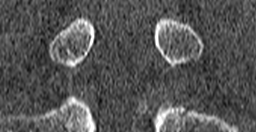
CT close-up of L4, coronal slice.
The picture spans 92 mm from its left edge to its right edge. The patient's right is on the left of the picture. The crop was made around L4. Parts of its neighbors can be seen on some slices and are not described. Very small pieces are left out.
Of L4, the slice shows both pedicles. Widths on this slice: right pedicle about 14 mm, left pedicle about 16 mm. The interpedicular distance on this slice is about 23 mm.